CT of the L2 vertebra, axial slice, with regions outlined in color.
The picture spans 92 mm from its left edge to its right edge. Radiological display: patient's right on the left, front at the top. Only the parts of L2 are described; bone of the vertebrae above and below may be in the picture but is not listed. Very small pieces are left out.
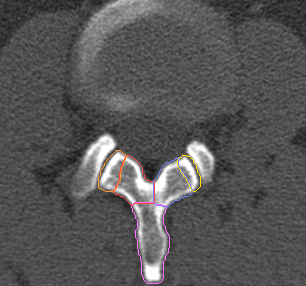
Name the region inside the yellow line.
The left inferior articular process of L2.
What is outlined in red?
The right lamina of L2.
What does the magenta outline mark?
The spinous process of L2.
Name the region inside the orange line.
The right inferior articular process of L2.
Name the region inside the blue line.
The left lamina of L2.